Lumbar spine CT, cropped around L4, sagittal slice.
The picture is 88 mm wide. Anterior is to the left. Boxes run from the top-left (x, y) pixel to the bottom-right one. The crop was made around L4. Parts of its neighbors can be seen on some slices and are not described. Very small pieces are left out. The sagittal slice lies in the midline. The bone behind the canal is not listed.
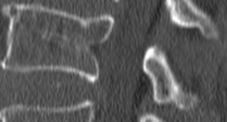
Position of the vertebral body of L4: box (0, 2) to (116, 84).
The slice cuts L4 through the vertebral body. Body height: about 28 mm anterior, 24 mm central, 28 mm posterior. The bony canal measures about 15 mm from front to back in the midline.